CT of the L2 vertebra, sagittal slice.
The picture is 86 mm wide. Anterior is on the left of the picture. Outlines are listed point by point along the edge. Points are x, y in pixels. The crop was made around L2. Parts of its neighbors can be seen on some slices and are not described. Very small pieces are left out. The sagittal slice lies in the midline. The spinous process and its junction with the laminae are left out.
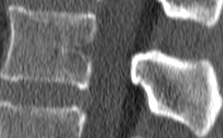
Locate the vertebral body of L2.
Outline 9,4 97,12 89,90 62,82 1,79 10,40.
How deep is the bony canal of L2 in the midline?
Midline anteroposterior diameter of the bony canal: about 16 mm.